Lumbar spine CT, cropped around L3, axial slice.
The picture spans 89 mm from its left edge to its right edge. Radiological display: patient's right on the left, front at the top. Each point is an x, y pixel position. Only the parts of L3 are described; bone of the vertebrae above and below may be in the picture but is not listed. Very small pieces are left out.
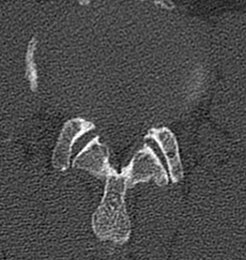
Findings: Parts of L3 on this slice: the vertebral body, both laminae, both inferior articular processes and the spinous process.
Vertebral body of L3, in 2 parts: (31, 67); (194, 92).
Right lamina of L3: (101, 168).
The left lamina of L3 is at (135, 172).
Right inferior articular process of L3: (85, 156).
The left inferior articular process of L3 is at (155, 165).
The spinous process of L3 is at (111, 221).